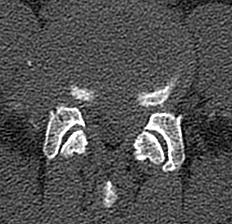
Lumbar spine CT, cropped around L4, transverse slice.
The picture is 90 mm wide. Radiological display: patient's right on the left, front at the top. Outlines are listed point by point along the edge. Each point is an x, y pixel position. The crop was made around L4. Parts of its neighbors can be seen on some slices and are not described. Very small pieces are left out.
Of L4, the slice shows the left lamina, both inferior articular processes and the spinous process.
Position of the left lamina of L4: outline 135,139 151,161 139,162 135,159 133,148.
Position of the right inferior articular process of L4: outline 78,129 83,130 87,137 83,150 72,157 63,156 61,154 63,144 72,132.
Left inferior articular process of L4: outline 144,130 158,138 165,152 165,161 163,163 153,163 140,147 137,137.
Spinous process of L4: outline 106,181 112,184 117,195 117,199 110,207 106,207 103,203 103,187.